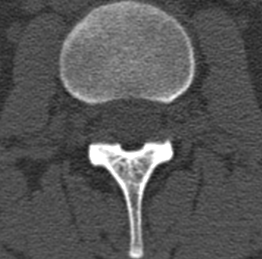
CT close-up of L2, axial slice.
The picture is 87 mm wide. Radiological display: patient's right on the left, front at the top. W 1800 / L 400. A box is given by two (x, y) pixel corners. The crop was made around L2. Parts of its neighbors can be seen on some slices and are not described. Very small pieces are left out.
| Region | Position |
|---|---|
| vertebral body of L2 | box (57, 0)-(197, 106) |
| right lamina of L2 | box (87, 142)-(134, 184) |
| left lamina of L2 | box (132, 139)-(175, 182) |
| spinous process of L2 | box (119, 181)-(148, 258) |
The slice cuts L2 through the vertebral body, both laminae and the spinous process.